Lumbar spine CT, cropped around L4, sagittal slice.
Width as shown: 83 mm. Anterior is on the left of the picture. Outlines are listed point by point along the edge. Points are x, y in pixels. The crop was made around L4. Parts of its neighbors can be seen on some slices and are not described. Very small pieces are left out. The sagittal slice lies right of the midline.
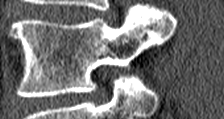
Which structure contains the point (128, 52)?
The right lamina and pars region of L4.
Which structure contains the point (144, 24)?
The right superior articular process of L4.
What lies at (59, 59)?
The vertebral body of L4.
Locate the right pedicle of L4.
Outline 107,25 118,27 121,31 120,63 119,66 104,64 96,67 94,57 96,43.